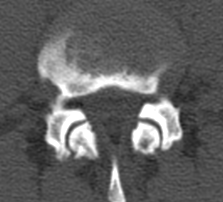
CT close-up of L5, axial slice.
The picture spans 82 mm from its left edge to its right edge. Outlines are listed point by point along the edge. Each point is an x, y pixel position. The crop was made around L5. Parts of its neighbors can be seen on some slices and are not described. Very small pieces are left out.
Of L5, the slice shows the vertebral body, the right pedicle, both superior articular processes and the right lamina and pars region.
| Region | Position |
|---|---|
| vertebral body of L5 | outline 61,31 76,32 78,55 89,64 126,66 140,73 168,64 159,77 157,92 146,96 117,87 85,97 59,92 39,76 37,61 43,46 |
| right pedicle of L5 | outline 59,92 74,97 65,106 67,109 49,109 49,104 |
| right superior articular process of L5 | outline 74,107 81,108 87,118 78,123 67,136 67,145 72,156 67,161 58,161 52,150 45,145 46,123 63,109 |
| left superior articular process of L5 | outline 145,102 170,102 180,110 183,138 174,149 161,151 161,130 152,121 137,118 |
| right lamina and pars region of L5 | outline 49,109 63,109 51,118 46,123 44,117 |